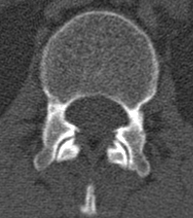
Lumbar spine CT, cropped around L1, transverse slice.
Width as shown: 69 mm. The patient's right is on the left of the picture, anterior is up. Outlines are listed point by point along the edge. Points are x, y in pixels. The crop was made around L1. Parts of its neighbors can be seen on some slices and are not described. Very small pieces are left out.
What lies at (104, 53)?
The vertebral body of L1.
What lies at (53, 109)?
The right pedicle of L1.
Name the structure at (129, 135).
The left superior articular process of L1.
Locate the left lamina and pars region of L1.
Outline 130,119 138,121 143,120 144,130 146,134 146,142 144,142 138,129 134,125 129,123.